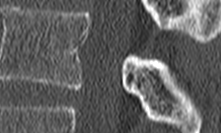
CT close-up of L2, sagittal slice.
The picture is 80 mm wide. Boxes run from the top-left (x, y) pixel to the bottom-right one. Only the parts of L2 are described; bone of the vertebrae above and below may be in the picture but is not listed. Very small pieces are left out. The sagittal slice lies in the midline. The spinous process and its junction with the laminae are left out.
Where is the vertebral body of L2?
Box (0, 7) to (92, 90).
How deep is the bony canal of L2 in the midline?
Midline anteroposterior diameter of the bony canal: about 15 mm.